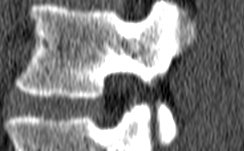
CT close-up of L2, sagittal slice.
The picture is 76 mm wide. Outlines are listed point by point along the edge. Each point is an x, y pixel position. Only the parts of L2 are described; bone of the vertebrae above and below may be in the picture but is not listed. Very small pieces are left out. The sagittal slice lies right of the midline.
The slice cuts L2 through the vertebral body, the right pedicle, the right superior articular process, the right lamina and pars region and the right inferior articular process.
Position of the vertebral body of L2: outline (33, 2) (121, 14) (102, 100) (15, 91) (34, 42).
The right pedicle of L2 is at outline (121, 20) (133, 27) (133, 74) (108, 74) (108, 55).
The right superior articular process of L2 is at outline (156, 0) (176, 4) (186, 37) (191, 28) (195, 30) (192, 42) (173, 57) (165, 50) (148, 48) (137, 41) (135, 23) (147, 17).
Position of the right lamina and pars region of L2: outline (131, 23) (135, 23) (137, 40) (141, 45) (161, 48) (173, 55) (167, 75) (158, 77) (153, 84) (144, 83) (133, 74) (134, 43).
Position of the right inferior articular process of L2: outline (158, 106) (171, 110) (177, 125) (177, 134) (168, 145) (160, 145) (158, 142) (155, 117).